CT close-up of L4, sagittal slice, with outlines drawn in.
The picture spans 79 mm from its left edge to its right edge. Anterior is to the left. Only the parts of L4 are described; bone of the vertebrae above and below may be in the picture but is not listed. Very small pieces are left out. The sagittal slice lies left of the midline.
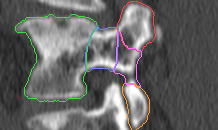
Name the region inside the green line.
The vertebral body of L4.
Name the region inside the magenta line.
The left lamina and pars region of L4.
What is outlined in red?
The left superior articular process of L4.
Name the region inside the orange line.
The left inferior articular process of L4.
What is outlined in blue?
The left pedicle of L4.